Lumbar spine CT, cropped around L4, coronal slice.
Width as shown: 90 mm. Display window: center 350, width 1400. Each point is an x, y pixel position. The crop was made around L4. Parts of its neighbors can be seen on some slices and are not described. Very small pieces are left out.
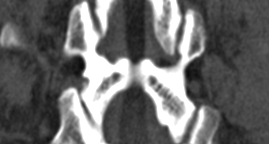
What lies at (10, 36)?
The right transverse process of L4.
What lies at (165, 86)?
The left lamina and pars region of L4.
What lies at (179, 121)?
The left inferior articular process of L4.
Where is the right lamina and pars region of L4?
(104, 79).